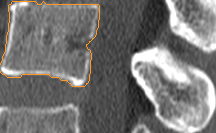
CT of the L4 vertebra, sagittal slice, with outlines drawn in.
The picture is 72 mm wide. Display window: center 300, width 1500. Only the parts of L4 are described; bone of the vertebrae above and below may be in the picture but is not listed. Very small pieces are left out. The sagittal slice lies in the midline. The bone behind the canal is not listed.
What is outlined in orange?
The vertebral body of L4.